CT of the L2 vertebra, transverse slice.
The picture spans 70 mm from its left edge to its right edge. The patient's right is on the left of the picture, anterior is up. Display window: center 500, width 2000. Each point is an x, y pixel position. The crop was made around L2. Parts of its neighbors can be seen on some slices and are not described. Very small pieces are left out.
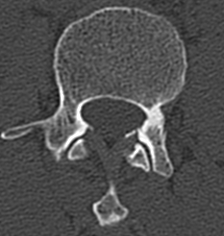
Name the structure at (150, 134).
The left superior articular process of L2.
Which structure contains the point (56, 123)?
The right lamina and pars region of L2.
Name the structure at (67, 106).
The right pedicle of L2.
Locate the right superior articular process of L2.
(73, 130).